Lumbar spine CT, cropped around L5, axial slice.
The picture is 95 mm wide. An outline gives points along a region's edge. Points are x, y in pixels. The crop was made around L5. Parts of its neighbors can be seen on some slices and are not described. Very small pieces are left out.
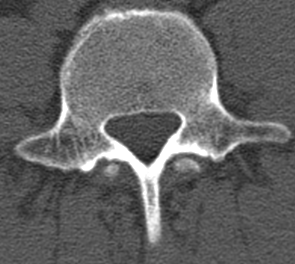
- Of L5, the slice shows the vertebral body, both pedicles, both transverse processes, both laminae with the pars regions and the spinous process.
Vertebral body of L5: outline 105,4 188,15 213,45 220,91 179,117 141,114 106,122 61,105 64,52.
Right pedicle of L5: outline 61,104 108,121 107,132 89,136 62,137 52,130.
Position of the left pedicle of L5: outline 218,91 222,103 232,115 229,126 223,124 178,126 179,115.
Position of the right transverse process of L5: outline 49,130 56,130 61,135 60,146 50,160 45,163 26,163 20,157 14,156 15,143 25,137 34,137.
Position of the left transverse process of L5: outline 232,117 282,123 294,139 289,143 257,142 234,147 228,126.
The right lamina and pars region of L5 is at outline 108,134 125,143 146,161 149,188 138,186 129,168 114,160 113,156 108,156 96,165 91,163 83,168 74,166 67,171 45,164 60,145 61,136 92,135 93,139 103,139.
Position of the left lamina and pars region of L5: outline 213,124 229,127 234,147 229,155 213,160 202,157 200,151 174,156 162,173 159,187 149,188 146,162 162,149 173,134 178,134 178,126.
Position of the spinous process of L5: outline 142,187 160,187 162,232 159,241 154,244 147,238 140,192.